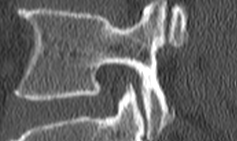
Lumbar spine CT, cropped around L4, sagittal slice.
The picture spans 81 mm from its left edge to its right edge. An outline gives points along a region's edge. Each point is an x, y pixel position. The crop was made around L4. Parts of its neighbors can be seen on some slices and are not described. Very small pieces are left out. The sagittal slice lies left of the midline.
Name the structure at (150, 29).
The left superior articular process of L4.
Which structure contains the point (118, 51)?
The left pedicle of L4.
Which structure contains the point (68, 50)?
The vertebral body of L4.
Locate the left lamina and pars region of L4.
Outline 133,25 138,43 144,49 158,51 158,74 164,93 157,89 140,86 136,72 130,68.
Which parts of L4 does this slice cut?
The vertebral body, the left pedicle, the left superior articular process, the left lamina and pars region and the left inferior articular process.